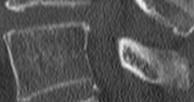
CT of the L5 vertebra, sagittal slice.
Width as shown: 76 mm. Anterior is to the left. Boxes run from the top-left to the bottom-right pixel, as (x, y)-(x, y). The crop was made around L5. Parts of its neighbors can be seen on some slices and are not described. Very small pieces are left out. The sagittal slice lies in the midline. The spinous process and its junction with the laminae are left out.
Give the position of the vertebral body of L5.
Box (1, 22)-(94, 101).
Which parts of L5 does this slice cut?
The vertebral body.
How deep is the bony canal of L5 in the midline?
Midline anteroposterior diameter of the bony canal: about 12 mm.